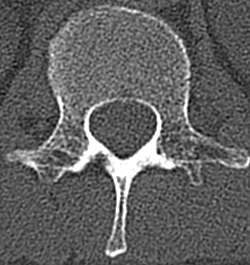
CT of the L1 vertebra, transverse slice.
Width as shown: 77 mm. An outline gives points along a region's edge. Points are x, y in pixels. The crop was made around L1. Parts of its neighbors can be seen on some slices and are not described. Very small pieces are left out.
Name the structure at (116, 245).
The spinous process of L1.
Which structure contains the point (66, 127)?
The right pedicle of L1.
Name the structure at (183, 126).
The left pedicle of L1.
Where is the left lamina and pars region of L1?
Outline 153,136 202,137 209,160 202,171 203,184 192,185 179,168 164,170 157,166 149,166 133,181 121,179 122,159.
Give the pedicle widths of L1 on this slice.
On this slice the right pedicle is about 7 mm wide and the left pedicle about 10 mm.